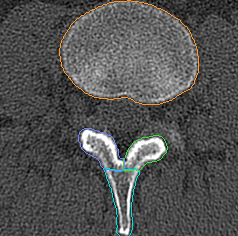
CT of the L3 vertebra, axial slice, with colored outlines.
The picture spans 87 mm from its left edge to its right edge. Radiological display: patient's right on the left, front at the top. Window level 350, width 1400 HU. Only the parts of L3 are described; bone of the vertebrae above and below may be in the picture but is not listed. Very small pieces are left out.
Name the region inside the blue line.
The right lamina of L3.
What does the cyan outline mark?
The spinous process of L3.
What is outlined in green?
The left lamina of L3.
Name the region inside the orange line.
The vertebral body of L3.